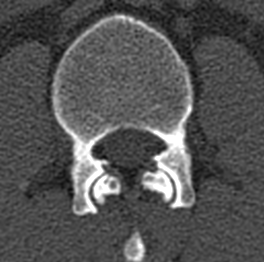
CT of the L2 vertebra, transverse slice.
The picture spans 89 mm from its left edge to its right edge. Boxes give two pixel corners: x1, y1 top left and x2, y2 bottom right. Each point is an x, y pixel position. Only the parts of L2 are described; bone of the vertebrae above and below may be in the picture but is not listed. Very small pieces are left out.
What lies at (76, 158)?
The right lamina and pars region of L2.
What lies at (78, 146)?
The right pedicle of L2.
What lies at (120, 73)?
The vertebral body of L2.
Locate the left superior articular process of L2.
Box x1=152 y1=151 x2=197 y2=209.